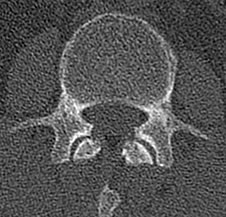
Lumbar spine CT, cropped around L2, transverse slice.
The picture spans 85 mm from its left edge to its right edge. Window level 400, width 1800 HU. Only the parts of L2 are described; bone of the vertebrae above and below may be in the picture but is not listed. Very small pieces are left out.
The slice cuts L2 through the vertebral body, both pedicles, both transverse processes, both superior articular processes and both laminae with the pars regions. Widths on this slice: right pedicle about 10 mm, left pedicle about 10 mm.